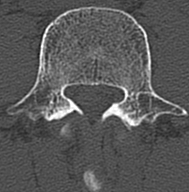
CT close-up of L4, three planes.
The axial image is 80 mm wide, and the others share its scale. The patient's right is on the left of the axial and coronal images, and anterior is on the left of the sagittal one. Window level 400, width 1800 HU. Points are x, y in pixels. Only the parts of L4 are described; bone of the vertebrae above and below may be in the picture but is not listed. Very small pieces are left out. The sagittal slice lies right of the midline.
Image 1, axial, parts of L4: vertebral body of L4 at (105, 46); right pedicle of L4 at (42, 89); left pedicle of L4 at (146, 92); right transverse process of L4 at (23, 105); left transverse process of L4 at (163, 105); right lamina and pars region of L4 at (47, 108); left lamina and pars region of L4 at (131, 112).
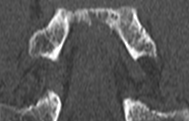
Image 2, coronal, parts of L4: vertebral body of L4 at (121, 19); right pedicle of L4 at (48, 42); left pedicle of L4 at (139, 44).
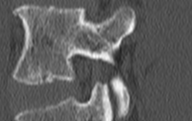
Image 3, sagittal, parts of L4: vertebral body of L4 at (53, 33); right pedicle of L4 at (91, 48); right superior articular process of L4 at (121, 24); right lamina and pars region of L4 at (109, 49); right inferior articular process of L4 at (121, 95).
Widths on image 1: right pedicle about 13 mm, left pedicle about 12 mm. The interpedicular distance on image 1 is about 25 mm.